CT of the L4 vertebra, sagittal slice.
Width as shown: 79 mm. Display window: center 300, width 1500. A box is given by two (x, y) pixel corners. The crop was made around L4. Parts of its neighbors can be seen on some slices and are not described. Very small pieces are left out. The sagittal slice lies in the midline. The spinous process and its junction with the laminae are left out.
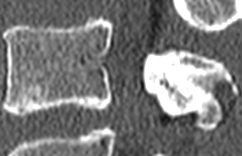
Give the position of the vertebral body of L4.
Box (1, 17)-(114, 118).
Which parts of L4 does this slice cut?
The vertebral body.
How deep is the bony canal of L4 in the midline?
Midline anteroposterior diameter of the bony canal: about 11 mm.